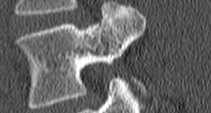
CT of the L4 vertebra, sagittal slice.
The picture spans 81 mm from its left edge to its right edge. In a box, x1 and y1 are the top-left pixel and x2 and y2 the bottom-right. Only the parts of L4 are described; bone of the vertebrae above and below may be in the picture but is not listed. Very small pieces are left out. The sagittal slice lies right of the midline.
- Parts of L4 on this slice: the vertebral body, the right pedicle, the right superior articular process, the right lamina and pars region and the right inferior articular process.
The vertebral body of L4 is at box x1=15 y1=23 x2=87 y2=109.
Position of the right pedicle of L4: box x1=80 y1=23 x2=102 y2=66.
The right superior articular process of L4 is at box x1=99 y1=1 x2=147 y2=42.
The right lamina and pars region of L4 is at box x1=100 y1=27 x2=132 y2=65.
The right inferior articular process of L4 is at box x1=134 y1=82 x2=147 y2=95.